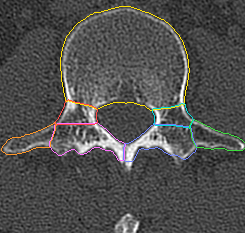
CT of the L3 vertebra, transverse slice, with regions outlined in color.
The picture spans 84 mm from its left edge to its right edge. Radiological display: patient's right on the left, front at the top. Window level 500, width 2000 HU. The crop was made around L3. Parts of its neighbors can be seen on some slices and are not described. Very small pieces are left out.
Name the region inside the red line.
The right pedicle of L3.
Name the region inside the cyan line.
The left pedicle of L3.
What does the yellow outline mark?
The vertebral body of L3.
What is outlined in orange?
The right transverse process of L3.
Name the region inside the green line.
The left transverse process of L3.
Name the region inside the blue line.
The left lamina and pars region of L3.
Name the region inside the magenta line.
The right lamina and pars region of L3.